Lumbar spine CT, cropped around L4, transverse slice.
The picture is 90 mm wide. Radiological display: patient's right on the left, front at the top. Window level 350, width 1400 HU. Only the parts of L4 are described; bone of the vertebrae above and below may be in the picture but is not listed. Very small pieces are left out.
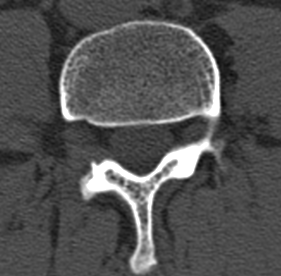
- The slice cuts L4 through the vertebral body, the left pedicle, the right lamina, the left lamina and pars region and the spinous process.